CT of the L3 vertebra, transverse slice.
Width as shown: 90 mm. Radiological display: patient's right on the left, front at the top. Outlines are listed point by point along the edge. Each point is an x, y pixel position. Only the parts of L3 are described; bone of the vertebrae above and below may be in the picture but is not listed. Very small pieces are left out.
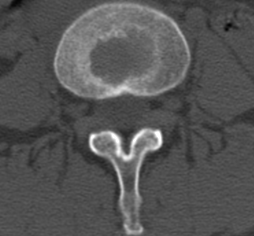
Position of the vertebral body of L3: outline 106,1 156,6 181,25 193,54 182,86 155,98 100,102 59,86 51,63 61,32, with a gap at outline 117,45 119,50 120,47 125,47 131,56 132,61 129,66 126,66 125,69 116,69 115,65 110,66 108,58 107,69 100,69 100,66 104,66 104,64 99,61 103,62 105,59 98,57 112,47 114,50.
Position of the right lamina of L3: outline 105,129 115,131 123,139 123,146 127,150 127,165 114,168 108,160 94,155 89,150 89,134.
Position of the left lamina of L3: outline 143,127 161,128 164,136 163,147 159,151 150,153 142,165 127,165 129,142 132,136.
Spinous process of L3: outline 139,164 142,165 139,185 142,196 140,219 144,232 140,235 126,235 118,209 119,183 114,168 119,165.
Parts of L3 on this slice: the vertebral body, both laminae and the spinous process.